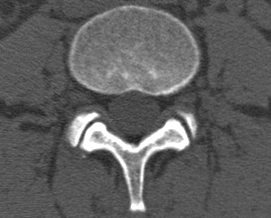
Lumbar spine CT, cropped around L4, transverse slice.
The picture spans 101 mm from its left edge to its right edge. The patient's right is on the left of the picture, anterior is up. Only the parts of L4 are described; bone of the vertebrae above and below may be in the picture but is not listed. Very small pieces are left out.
The slice cuts L4 through the vertebral body, both laminae, the right inferior articular process and the spinous process.